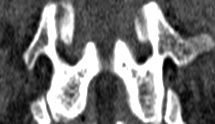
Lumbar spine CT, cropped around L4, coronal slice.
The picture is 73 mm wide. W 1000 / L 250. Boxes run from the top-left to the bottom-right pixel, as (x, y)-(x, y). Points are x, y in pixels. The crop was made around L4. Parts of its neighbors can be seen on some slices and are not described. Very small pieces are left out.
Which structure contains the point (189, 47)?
The left transverse process of L4.
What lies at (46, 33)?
The right superior articular process of L4.
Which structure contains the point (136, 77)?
The left lamina and pars region of L4.
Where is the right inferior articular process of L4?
Box (47, 87)-(77, 122).
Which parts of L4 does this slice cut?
The left transverse process, both superior articular processes, both laminae with the pars regions and both inferior articular processes.